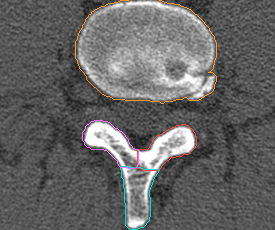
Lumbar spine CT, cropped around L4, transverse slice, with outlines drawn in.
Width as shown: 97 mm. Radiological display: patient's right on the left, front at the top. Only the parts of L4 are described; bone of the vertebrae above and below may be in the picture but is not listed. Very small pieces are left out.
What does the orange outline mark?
The vertebral body of L4.
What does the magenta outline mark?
The right lamina of L4.
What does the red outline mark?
The left lamina of L4.
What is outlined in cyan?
The spinous process of L4.